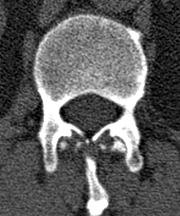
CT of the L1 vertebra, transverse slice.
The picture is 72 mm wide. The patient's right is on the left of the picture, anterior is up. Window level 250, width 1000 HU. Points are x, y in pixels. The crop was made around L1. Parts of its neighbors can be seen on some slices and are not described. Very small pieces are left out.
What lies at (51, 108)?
The right pedicle of L1.
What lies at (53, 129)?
The right superior articular process of L1.
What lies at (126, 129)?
The left superior articular process of L1.
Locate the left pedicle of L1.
(128, 106).
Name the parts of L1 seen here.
The vertebral body, both pedicles, both superior articular processes and both laminae with the pars regions.